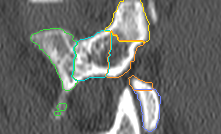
Lumbar spine CT, cropped around L5, sagittal slice, with regions outlined in color.
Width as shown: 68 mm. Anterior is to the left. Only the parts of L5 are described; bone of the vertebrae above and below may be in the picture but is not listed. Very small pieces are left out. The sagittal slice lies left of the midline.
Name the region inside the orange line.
The left lamina and pars region of L5.
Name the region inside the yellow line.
The left superior articular process of L5.
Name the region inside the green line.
The vertebral body of L5.
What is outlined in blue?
The left inferior articular process of L5.
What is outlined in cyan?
The left pedicle of L5.